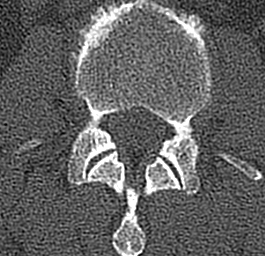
CT of the L3 vertebra, axial slice.
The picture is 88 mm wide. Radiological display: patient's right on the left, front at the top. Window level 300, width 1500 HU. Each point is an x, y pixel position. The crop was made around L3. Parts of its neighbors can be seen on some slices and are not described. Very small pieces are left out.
The vertebral body of L3 is at (138, 54).
Position of the right pedicle of L3: (94, 120).
The left pedicle of L3 is at (184, 131).
Position of the right transverse process of L3: (33, 143).
Left transverse process of L3: (248, 170).
Position of the right superior articular process of L3: (94, 144).
Position of the left superior articular process of L3: (180, 156).
Position of the right lamina and pars region of L3: (86, 131).
Left lamina and pars region of L3: (190, 143).
Parts of L3 on this slice: the vertebral body, both pedicles, both transverse processes, both superior articular processes and both laminae with the pars regions.